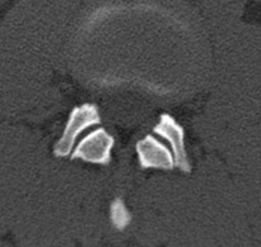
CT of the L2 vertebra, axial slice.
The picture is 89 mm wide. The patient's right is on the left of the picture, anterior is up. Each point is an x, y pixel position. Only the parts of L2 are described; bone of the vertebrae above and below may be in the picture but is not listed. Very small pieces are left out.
The right lamina of L2 is at (102, 154).
The left lamina of L2 is at (147, 159).
The right inferior articular process of L2 is at (88, 143).
The left inferior articular process of L2 is at (163, 154).
Position of the spinous process of L2: (120, 216).
Findings: Of L2, the slice shows both laminae, both inferior articular processes and the spinous process.